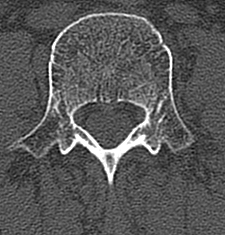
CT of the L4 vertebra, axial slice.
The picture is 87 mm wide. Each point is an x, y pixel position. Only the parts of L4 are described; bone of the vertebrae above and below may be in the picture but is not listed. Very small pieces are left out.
- The slice cuts L4 through the vertebral body, both pedicles, both transverse processes and both laminae with the pars regions.
- On this slice the right pedicle is about 12 mm wide and the left pedicle about 13 mm.
- The interpedicular distance on this slice is about 26 mm.
Vertebral body of L4: (109, 56).
Right pedicle of L4: (57, 117).
Position of the left pedicle of L4: (166, 113).
Right transverse process of L4: (25, 142).
Left transverse process of L4: (187, 136).
The right lamina and pars region of L4 is at (44, 141).
Left lamina and pars region of L4: (152, 137).